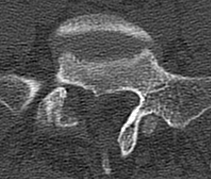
CT of the L5 vertebra, 5 transverse slices.
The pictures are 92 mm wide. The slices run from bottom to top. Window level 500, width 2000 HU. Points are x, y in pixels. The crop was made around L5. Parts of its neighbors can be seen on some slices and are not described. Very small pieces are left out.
Image 1, axial, parts of L5: vertebral body of L5 at (89, 22); right lamina of L5 at (62, 119); left inferior articular process of L5 at (150, 123); spinous process of L5 at (106, 167).
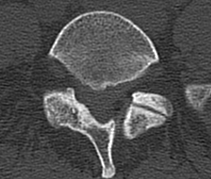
Image 2, axial, parts of L5: vertebral body of L5 at (102, 49); right lamina of L5 at (62, 109); left lamina of L5 at (132, 129); left inferior articular process of L5 at (149, 118); spinous process of L5 at (103, 148).
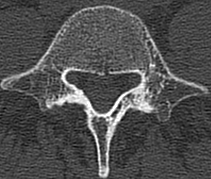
Image 3, axial, parts of L5: vertebral body of L5 at (107, 39); right pedicle of L5 at (43, 70); left pedicle of L5 at (162, 74); right transverse process of L5 at (24, 81); left transverse process of L5 at (180, 89); right lamina and pars region of L5 at (46, 92); left lamina and pars region of L5 at (150, 98); spinous process of L5 at (103, 143).
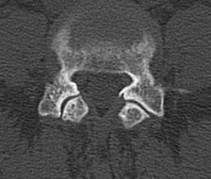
Image 4, axial, parts of L5: vertebral body of L5 at (93, 54); right pedicle of L5 at (63, 74); left pedicle of L5 at (143, 75); left transverse process of L5 at (166, 88); right superior articular process of L5 at (51, 103); left superior articular process of L5 at (132, 92); right lamina and pars region of L5 at (48, 85); left lamina and pars region of L5 at (156, 88).
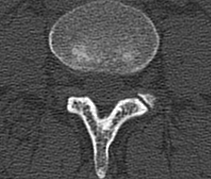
Image 5, axial, parts of L5: left superior articular process of L5 at (150, 99).
The body is about 55 mm wide and 30 mm deep at mid-height.